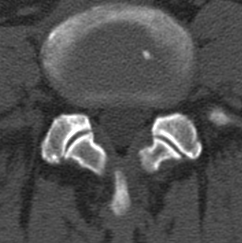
CT of the L4 vertebra, axial slice.
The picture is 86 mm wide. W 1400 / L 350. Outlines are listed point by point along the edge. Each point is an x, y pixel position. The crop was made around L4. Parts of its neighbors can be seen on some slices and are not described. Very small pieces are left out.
Parts of L4 on this slice: the vertebral body, both laminae, both inferior articular processes and the spinous process.
Position of the vertebral body of L4: outline 110,3 161,10 176,21 187,31 193,45 193,55 187,71 183,72 177,65 172,48 158,42 145,28 127,22 117,22 95,28 81,38 68,54 68,59 62,66 61,76 51,76 43,65 42,52 49,32 66,18.
Position of the right lamina of L4: outline 95,144 99,144 108,156 105,172 102,175 96,175 79,166 92,151.
Position of the left lamina of L4: outline 151,145 162,160 158,171 151,173 143,169 138,153 143,147.
Position of the right inferior articular process of L4: outline 89,131 95,135 96,144 92,152 80,164 67,159 68,146 80,134.
Left inferior articular process of L4: outline 154,136 172,145 182,154 182,158 162,162 151,147.
The spinous process of L4 is at outline 116,174 121,174 127,180 130,195 130,207 121,216 116,216 109,208.